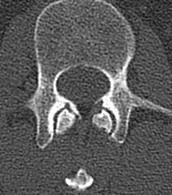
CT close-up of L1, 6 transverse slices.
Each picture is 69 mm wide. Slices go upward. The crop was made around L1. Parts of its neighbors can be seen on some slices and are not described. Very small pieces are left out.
Image 1, axial, parts of L1: the left lamina, both inferior articular processes and the spinous process.
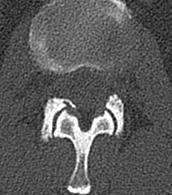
Image 2, axial, parts of L1: both laminae, both inferior articular processes and the spinous process.
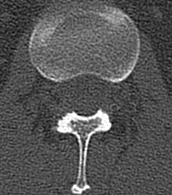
Image 3, axial, parts of L1: the vertebral body, both laminae and the spinous process.
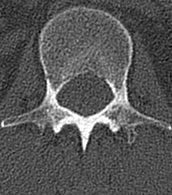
Image 4, axial, parts of L1: the vertebral body, both pedicles, both transverse processes, both laminae with the pars regions and the spinous process.
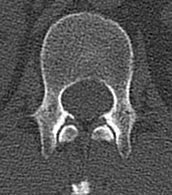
Image 5, axial, parts of L1: the vertebral body, both pedicles, both superior articular processes and both laminae with the pars regions.
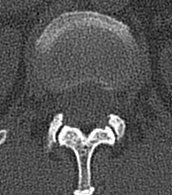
Image 6, axial, parts of L1: the vertebral body and both superior articular processes.
On image 4 the right pedicle is about 5 mm wide and the left pedicle about 6 mm. On image 4 the pedicles lie about 21 mm apart. Midline anteroposterior diameter of the bony canal: about 16 mm. The vertebral body measures about 37 mm across at its waist and 26 mm from front to back.